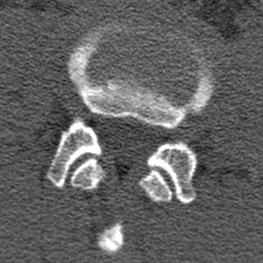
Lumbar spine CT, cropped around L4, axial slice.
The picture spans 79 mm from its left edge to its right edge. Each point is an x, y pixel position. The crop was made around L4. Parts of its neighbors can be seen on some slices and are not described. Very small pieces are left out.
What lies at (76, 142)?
The right superior articular process of L4.
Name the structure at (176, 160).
The left superior articular process of L4.
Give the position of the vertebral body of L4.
(111, 97).
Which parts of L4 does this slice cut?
The vertebral body and both superior articular processes.